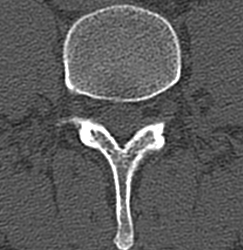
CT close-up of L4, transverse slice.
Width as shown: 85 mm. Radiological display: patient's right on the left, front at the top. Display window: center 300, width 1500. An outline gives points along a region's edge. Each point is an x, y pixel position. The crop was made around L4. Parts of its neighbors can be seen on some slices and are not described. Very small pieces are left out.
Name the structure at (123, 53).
The vertebral body of L4.
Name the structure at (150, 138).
The left lamina of L4.
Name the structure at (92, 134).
The right lamina of L4.
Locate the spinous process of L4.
Outline 110,167 137,169 131,193 135,229 135,245 131,249 117,249 113,244 116,230 115,191.
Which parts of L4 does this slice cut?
The vertebral body, both laminae and the spinous process.